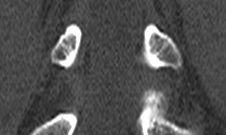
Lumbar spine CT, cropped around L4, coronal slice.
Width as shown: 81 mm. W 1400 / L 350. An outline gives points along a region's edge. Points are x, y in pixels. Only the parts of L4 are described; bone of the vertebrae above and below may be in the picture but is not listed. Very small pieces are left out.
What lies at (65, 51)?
The right pedicle of L4.
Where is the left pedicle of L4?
Outline 150,23 157,24 177,42 182,51 182,69 167,67 153,70 138,62 136,55 142,46 142,31.
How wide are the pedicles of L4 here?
On this slice the right pedicle is about 10 mm wide and the left pedicle about 15 mm.